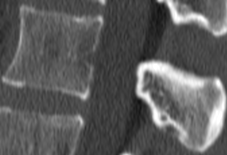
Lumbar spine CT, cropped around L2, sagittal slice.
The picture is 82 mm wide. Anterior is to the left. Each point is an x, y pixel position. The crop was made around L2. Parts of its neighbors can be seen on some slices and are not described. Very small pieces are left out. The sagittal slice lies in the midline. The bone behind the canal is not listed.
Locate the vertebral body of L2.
(54, 50).
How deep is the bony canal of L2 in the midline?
Midline anteroposterior diameter of the bony canal: about 15 mm.